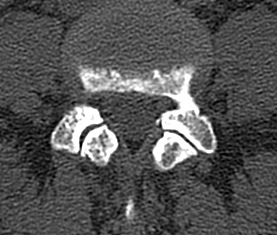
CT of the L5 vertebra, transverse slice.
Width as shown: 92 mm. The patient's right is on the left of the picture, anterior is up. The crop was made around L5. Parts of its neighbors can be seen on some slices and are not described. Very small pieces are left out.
Of L5, the slice shows the vertebral body, the left pedicle, both superior articular processes and the left lamina and pars region.